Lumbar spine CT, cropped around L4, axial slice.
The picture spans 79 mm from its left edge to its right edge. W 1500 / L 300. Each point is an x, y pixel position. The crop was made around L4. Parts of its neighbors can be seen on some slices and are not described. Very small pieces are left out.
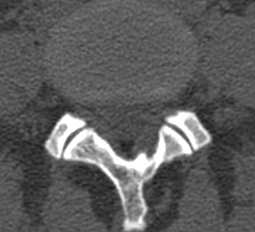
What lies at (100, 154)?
The right lamina of L4.
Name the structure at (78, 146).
The right inferior articular process of L4.
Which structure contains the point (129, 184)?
The spinous process of L4.
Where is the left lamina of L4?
(142, 161).